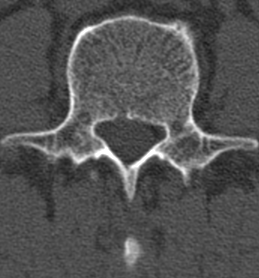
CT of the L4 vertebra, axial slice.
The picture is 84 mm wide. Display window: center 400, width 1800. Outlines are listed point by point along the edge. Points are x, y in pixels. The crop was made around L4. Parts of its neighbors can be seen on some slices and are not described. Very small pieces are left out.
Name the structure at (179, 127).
The left pedicle of L4.
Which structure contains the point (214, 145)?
The left transverse process of L4.
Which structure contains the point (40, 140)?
The right transverse process of L4.
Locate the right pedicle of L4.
Outline 69,103 104,121 96,127 96,131 101,138 67,133 55,134 54,127 64,119.
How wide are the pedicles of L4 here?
On this slice the right pedicle is about 11 mm wide and the left pedicle about 11 mm.